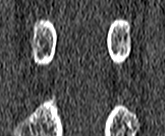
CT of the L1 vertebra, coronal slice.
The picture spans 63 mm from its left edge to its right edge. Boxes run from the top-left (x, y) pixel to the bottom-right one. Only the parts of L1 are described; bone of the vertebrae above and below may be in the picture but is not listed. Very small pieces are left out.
Findings: Parts of L1 on this slice: both pedicles. On this slice the right pedicle is about 9 mm wide and the left pedicle about 9 mm. The interpedicular distance on this slice is about 20 mm.
The right pedicle of L1 is at box (31, 20) to (57, 66).
Position of the left pedicle of L1: box (107, 18) to (131, 64).